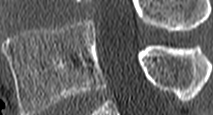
CT of the L5 vertebra, sagittal slice.
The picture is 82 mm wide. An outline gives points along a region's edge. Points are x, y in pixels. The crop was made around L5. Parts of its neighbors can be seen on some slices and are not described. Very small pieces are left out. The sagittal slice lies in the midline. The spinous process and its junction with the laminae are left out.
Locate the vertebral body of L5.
Outline 84,17 99,17 97,53 111,90 71,95 47,111 18,114 1,42 8,35 50,30.
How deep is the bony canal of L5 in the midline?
Midline anteroposterior diameter of the bony canal: about 15 mm.